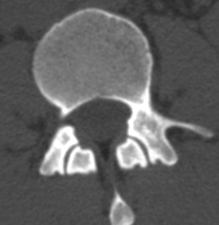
Lumbar spine CT, cropped around L3, transverse slice.
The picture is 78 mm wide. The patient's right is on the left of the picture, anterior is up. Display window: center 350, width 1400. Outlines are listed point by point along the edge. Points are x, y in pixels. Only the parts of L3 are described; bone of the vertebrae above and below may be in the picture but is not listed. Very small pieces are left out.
Vertebral body of L3: outline (92, 6) (129, 17) (149, 38) (156, 62) (152, 91) (127, 105) (99, 100) (60, 111) (35, 86) (32, 54) (52, 23).
Left pedicle of L3: outline (147, 93) (151, 93) (151, 101) (157, 114) (131, 114) (127, 102).
The left transverse process of L3 is at outline (167, 120) (194, 123) (211, 130) (214, 135) (207, 138) (178, 126) (169, 126).
Right superior articular process of L3: outline (70, 128) (74, 128) (79, 145) (71, 150) (66, 157) (65, 174) (41, 176) (38, 167) (52, 138) (59, 130).
The left superior articular process of L3 is at outline (129, 116) (154, 125) (174, 147) (179, 163) (174, 167) (158, 162) (150, 165) (143, 145) (127, 134).
The left lamina and pars region of L3 is at outline (131, 114) (164, 116) (169, 126) (165, 133) (166, 137) (153, 125) (144, 120) (130, 117).
Findings: The slice cuts L3 through the vertebral body, the left pedicle, the left transverse process, both superior articular processes and the left lamina and pars region. On this slice the left pedicle is about 8 mm wide.